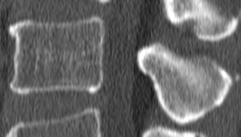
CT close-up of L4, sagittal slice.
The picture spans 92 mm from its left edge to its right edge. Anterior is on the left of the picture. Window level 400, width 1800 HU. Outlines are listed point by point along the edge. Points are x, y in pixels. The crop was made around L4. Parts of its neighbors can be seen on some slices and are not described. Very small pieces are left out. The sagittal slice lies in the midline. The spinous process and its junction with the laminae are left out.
Parts of L4 on this slice: the vertebral body.
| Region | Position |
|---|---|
| vertebral body of L4 | outline (94, 15) (107, 23) (105, 84) (98, 94) (69, 90) (17, 96) (9, 91) (15, 44) (8, 25) (29, 19) (38, 23) (72, 23) |